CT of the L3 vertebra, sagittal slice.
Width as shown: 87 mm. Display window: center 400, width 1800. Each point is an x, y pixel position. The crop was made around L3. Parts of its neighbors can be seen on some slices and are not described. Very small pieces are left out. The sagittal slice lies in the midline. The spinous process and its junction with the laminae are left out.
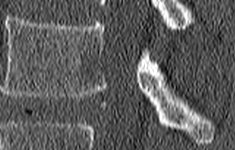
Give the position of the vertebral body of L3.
(43, 59).
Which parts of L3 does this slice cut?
The vertebral body.
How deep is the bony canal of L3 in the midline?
The bony canal measures about 12 mm from front to back in the midline.